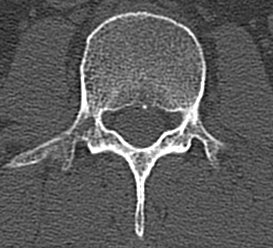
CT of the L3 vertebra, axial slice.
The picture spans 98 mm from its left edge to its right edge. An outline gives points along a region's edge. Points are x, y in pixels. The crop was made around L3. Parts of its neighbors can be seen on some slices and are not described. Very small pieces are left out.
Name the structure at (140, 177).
The spinous process of L3.
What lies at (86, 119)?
The right pedicle of L3.
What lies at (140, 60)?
The vertebral body of L3.
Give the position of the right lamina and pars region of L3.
Outline 83,130 115,131 121,134 130,143 140,147 141,169 130,169 120,157 112,153 93,156 83,144 81,144 76,149 70,170 63,171 56,159 59,147 57,137 65,131.
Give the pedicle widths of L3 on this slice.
On this slice the right pedicle is about 9 mm wide and the left pedicle about 7 mm.